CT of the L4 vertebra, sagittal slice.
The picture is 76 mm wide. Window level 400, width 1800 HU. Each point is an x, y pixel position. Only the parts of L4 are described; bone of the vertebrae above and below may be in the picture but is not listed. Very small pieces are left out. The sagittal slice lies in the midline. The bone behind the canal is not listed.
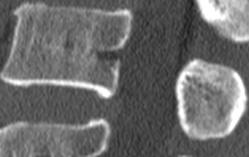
Of L4, the slice shows the vertebral body. The body is about 26 mm high at the front, 24 mm centrally and 28 mm at the back. The bony canal measures about 19 mm from front to back in the midline.
Vertebral body of L4: (70, 47).